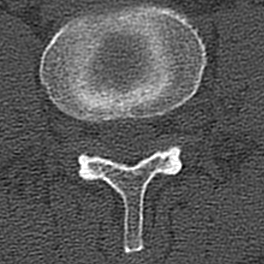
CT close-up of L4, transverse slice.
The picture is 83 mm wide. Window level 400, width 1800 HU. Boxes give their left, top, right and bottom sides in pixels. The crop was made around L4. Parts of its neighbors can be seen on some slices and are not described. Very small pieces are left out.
Findings: Parts of L4 on this slice: the vertebral body, both laminae and the spinous process.
Vertebral body of L4: box left=38, top=3, right=208, bottom=123.
The right lamina of L4 is at box left=77, top=153, right=132, bottom=186.
Left lamina of L4: box left=131, top=145, right=184, bottom=185.
Spinous process of L4: box left=111, top=183, right=149, bottom=254.